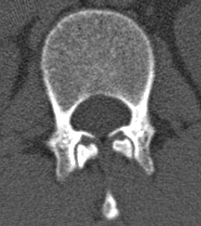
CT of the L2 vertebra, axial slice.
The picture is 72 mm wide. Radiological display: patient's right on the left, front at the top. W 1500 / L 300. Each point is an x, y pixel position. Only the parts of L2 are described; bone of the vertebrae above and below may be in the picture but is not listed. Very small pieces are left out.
- Parts of L2 on this slice: the vertebral body, both pedicles, both superior articular processes and both laminae with the pars regions.
Position of the vertebral body of L2: (90, 52).
Right pedicle of L2: (61, 114).
Position of the left pedicle of L2: (139, 109).
Right superior articular process of L2: (63, 146).
Left superior articular process of L2: (141, 143).
The right lamina and pars region of L2 is at (58, 126).
The left lamina and pars region of L2 appears in 2 pieces: (121, 129); (145, 124).